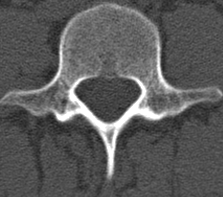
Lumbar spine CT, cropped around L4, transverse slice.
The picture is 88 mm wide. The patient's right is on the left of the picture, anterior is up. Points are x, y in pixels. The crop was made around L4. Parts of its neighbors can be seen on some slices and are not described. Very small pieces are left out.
Of L4, the slice shows the vertebral body, both pedicles, both transverse processes, both laminae with the pars regions and the spinous process. On this slice the right pedicle is about 10 mm wide and the left pedicle about 11 mm.
The vertebral body of L4 is at (112, 40).
Right pedicle of L4: (62, 85).
The left pedicle of L4 is at (154, 84).
Right transverse process of L4: (29, 99).
Position of the left transverse process of L4: (183, 98).
The right lamina and pars region of L4 is at (64, 110).
The left lamina and pars region of L4 is at (157, 108).
Spinous process of L4: (110, 150).